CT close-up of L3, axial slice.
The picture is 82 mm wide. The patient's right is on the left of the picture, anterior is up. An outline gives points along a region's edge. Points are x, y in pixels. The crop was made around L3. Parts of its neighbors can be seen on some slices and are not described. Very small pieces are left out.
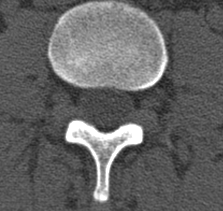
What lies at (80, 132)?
The right lamina of L3.
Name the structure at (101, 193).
The spinous process of L3.
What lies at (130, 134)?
The left lamina of L3.
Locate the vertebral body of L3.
Outline (107, 0) (141, 7) (163, 31) (171, 63) (156, 87) (80, 89) (53, 74) (44, 48) (58, 14).